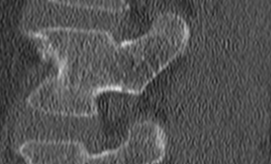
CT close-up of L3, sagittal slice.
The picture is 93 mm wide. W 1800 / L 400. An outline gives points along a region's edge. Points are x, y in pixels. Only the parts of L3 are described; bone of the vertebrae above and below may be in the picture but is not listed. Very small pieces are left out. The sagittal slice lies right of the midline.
The vertebral body of L3 is at outline 63,21 100,25 119,38 103,76 107,92 100,97 98,116 52,116 24,104 29,91 49,67 22,28.
Position of the right pedicle of L3: outline 124,38 139,39 140,42 135,71 135,95 106,91 103,86 103,75 113,57 118,39.
Position of the right superior articular process of L3: outline 165,13 179,13 190,29 187,49 171,64 159,59 142,37 154,19.
Position of the right lamina and pars region of L3: outline 142,36 153,52 169,64 141,95 135,95 135,70.
The slice cuts L3 through the vertebral body, the right pedicle, the right superior articular process and the right lamina and pars region.